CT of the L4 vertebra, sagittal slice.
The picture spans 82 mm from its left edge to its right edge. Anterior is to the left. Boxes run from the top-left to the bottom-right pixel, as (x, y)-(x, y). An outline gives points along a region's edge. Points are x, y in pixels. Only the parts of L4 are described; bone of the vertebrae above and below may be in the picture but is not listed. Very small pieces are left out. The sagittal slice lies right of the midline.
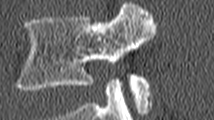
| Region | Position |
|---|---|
| vertebral body of L4 | box (14, 15)-(103, 92) |
| right pedicle of L4 | box (91, 22)-(112, 67) |
| right superior articular process of L4 | box (110, 0)-(157, 46) |
| right lamina and pars region of L4 | outline (112, 25) (117, 28) (117, 34) (126, 38) (128, 46) (140, 46) (137, 52) (127, 52) (128, 57) (116, 64) (112, 64); box (127, 73)-(150, 90) |
| right inferior articular process of L4 | box (130, 85)-(154, 118) |
Of L4, the slice shows the vertebral body, the right pedicle, the right superior articular process, the right lamina and pars region and the right inferior articular process.